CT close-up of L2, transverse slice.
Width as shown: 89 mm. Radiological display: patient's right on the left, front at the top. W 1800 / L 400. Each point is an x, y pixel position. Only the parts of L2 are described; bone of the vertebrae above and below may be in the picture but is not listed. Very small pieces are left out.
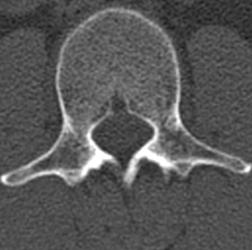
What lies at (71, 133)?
The right pedicle of L2.
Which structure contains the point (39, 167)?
The right transverse process of L2.
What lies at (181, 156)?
The left lamina and pars region of L2.
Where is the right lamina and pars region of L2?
(71, 163).